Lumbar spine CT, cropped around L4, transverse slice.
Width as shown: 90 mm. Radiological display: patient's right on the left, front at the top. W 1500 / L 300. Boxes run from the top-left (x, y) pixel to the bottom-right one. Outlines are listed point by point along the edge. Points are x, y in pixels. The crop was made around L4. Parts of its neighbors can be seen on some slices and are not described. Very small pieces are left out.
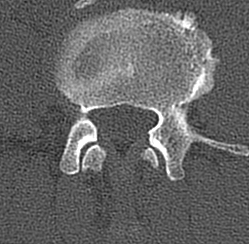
Findings: Parts of L4 on this slice: the vertebral body, both pedicles, the left transverse process, both superior articular processes and the left lamina and pars region.
The vertebral body of L4 is at box (53, 6) to (219, 114).
The right pedicle of L4 is at box (73, 110) to (91, 126).
The left pedicle of L4 is at box (156, 109) to (192, 130).
The left transverse process of L4 is at outline 192,130 205,137 245,145 248,148 248,156 235,156 207,145 193,142.
Position of the right superior articular process of L4: box (58, 122) to (98, 175).
Left superior articular process of L4: box (148, 125) to (186, 181).
Position of the left lamina and pars region of L4: outline 163,127 192,130 193,142 184,157 179,145.